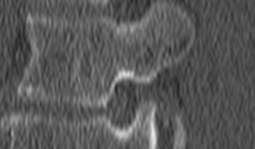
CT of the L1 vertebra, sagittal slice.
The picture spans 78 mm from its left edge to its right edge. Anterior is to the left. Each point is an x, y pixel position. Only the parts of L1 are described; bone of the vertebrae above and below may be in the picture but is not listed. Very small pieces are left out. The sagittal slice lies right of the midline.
Of L1, the slice shows the vertebral body, the right pedicle, the right superior articular process, the right lamina and pars region and the right inferior articular process.
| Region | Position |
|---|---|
| vertebral body of L1 | (68, 60) |
| right pedicle of L1 | (123, 54) |
| right superior articular process of L1 | (166, 25) |
| right lamina and pars region of L1 | (150, 60) |
| right inferior articular process of L1 | (164, 117) |